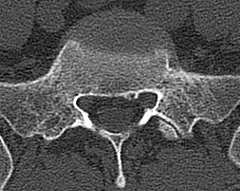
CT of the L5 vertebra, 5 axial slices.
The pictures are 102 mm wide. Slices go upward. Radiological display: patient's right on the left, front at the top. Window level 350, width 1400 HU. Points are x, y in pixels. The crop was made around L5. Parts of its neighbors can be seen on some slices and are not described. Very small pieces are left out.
Image 1, axial, parts of L5: left inferior articular process of L5 at (166, 129).
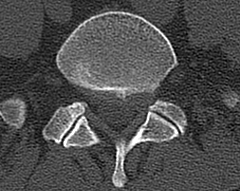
Image 2, axial, parts of L5: vertebral body of L5 at (118, 51); right lamina of L5 at (92, 139); left lamina of L5 at (146, 132); right inferior articular process of L5 at (77, 135); left inferior articular process of L5 at (163, 126); spinous process of L5 at (119, 178).
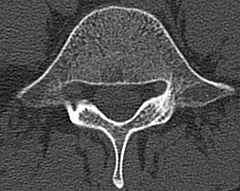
Image 3, axial, parts of L5: vertebral body of L5 at (114, 45); right pedicle of L5 at (52, 82); left pedicle of L5 at (181, 83); right transverse process of L5 at (24, 95); left transverse process of L5 at (208, 90); right lamina and pars region of L5 at (84, 113); left lamina and pars region of L5 at (154, 111); spinous process of L5 at (117, 178).
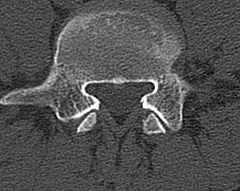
Image 4, axial, parts of L5: vertebral body of L5 at (119, 46); right pedicle of L5 at (58, 82); left pedicle of L5 at (172, 84); right transverse process of L5 at (37, 95); right superior articular process of L5 at (86, 104); left superior articular process of L5 at (167, 112); right lamina and pars region of L5 at (60, 104); left lamina and pars region of L5 at (178, 100).
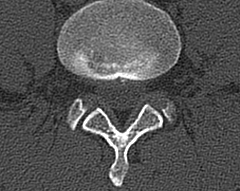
Image 5, axial, parts of L5: right superior articular process of L5 at (76, 110); left superior articular process of L5 at (168, 111).
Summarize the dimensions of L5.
Summary: The bony canal measures about 15 mm from front to back in the midline. The body is about 61 mm wide and 34 mm deep at mid-height.